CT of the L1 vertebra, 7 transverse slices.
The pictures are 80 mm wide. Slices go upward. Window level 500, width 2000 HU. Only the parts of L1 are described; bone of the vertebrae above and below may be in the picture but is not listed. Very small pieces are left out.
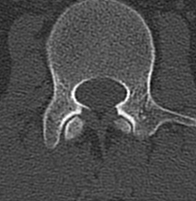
Image 1, axial, parts of L1: both inferior articular processes.
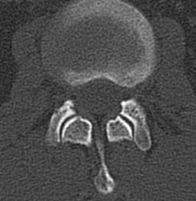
Image 2, axial, parts of L1: both laminae, both inferior articular processes and the spinous process.
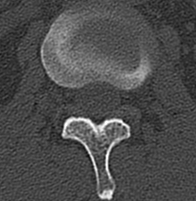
Image 3, axial, parts of L1: the vertebral body, both laminae and the spinous process.
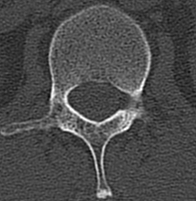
Image 4, axial, parts of L1: the vertebral body, both pedicles, the right transverse process, both laminae with the pars regions and the spinous process.
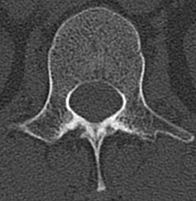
Image 5, axial, parts of L1: the vertebral body, both pedicles, both transverse processes, the right superior articular process, both laminae with the pars regions and the spinous process.
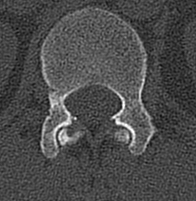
Image 6, axial, parts of L1: the vertebral body, both pedicles, both superior articular processes and the left lamina and pars region.
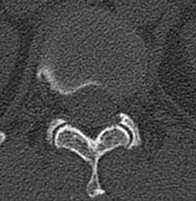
Image 7, axial, parts of L1: both superior articular processes.
Summary: On image 5 the right pedicle is about 9 mm wide and the left pedicle about 10 mm. On image 5 the pedicles lie about 21 mm apart. The bony canal measures about 16 mm from front to back in the midline. The vertebral body measures about 40 mm across at its waist and 31 mm from front to back.